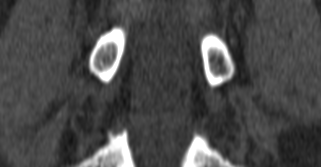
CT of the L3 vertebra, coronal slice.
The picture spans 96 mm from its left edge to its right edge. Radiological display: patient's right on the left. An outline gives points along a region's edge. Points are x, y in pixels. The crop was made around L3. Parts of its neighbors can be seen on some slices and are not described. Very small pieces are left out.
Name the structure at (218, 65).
The left pedicle of L3.
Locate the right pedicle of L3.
Outline (113, 25) (126, 28) (127, 46) (120, 69) (107, 85) (88, 72) (87, 60) (97, 37).
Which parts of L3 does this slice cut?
Both pedicles.
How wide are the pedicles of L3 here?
Widths on this slice: right pedicle about 10 mm, left pedicle about 10 mm.